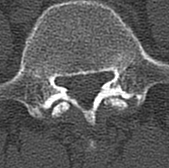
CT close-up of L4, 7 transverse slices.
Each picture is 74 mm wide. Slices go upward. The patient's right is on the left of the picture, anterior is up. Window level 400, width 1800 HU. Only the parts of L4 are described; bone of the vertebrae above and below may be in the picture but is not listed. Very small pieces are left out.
Image 1, axial, parts of L4: both inferior articular processes and the spinous process.
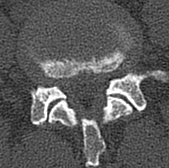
Image 2, axial, parts of L4: both laminae, both inferior articular processes and the spinous process.
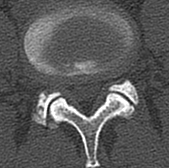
Image 3, axial, parts of L4: the vertebral body, both laminae, both inferior articular processes and the spinous process.
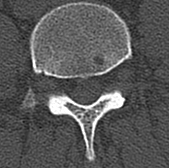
Image 4, axial, parts of L4: the vertebral body, both laminae and the spinous process.
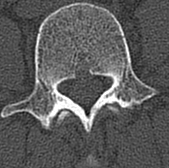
Image 5, axial, parts of L4: the vertebral body, both pedicles, both transverse processes, the right superior articular process, both laminae with the pars regions and the spinous process.
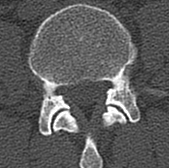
Image 6, axial, parts of L4: the vertebral body, both pedicles, the left transverse process, both superior articular processes and the left lamina and pars region.
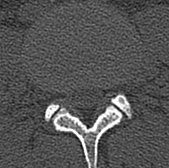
Image 7, axial, parts of L4: both superior articular processes.
On image 5 the right pedicle is about 11 mm wide and the left pedicle about 11 mm. On image 5 the pedicles lie about 23 mm apart. Midline anteroposterior diameter of the bony canal: about 13 mm. The body is about 43 mm wide and 32 mm deep at mid-height.